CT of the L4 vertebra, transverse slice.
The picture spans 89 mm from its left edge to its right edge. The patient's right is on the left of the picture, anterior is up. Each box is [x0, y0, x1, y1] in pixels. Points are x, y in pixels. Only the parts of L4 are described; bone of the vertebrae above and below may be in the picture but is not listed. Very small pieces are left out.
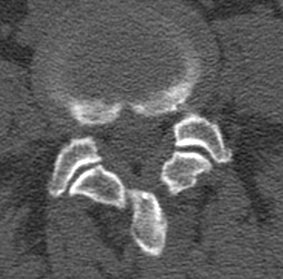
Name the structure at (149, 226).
The spinous process of L4.
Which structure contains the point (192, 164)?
The left inferior articular process of L4.
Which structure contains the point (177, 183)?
The left lamina of L4.
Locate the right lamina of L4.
Box [88, 168, 145, 208].